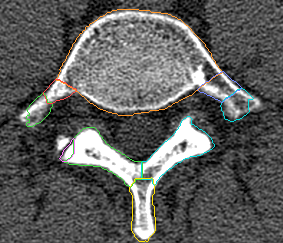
CT of the L5 vertebra, transverse slice, with regions outlined in color.
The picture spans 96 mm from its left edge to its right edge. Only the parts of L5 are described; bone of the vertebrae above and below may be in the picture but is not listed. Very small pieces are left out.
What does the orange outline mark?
The vertebral body of L5.
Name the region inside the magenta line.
The right inferior articular process of L5.
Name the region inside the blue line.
The left pedicle of L5.
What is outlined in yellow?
The spinous process of L5.
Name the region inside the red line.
The right pedicle of L5.